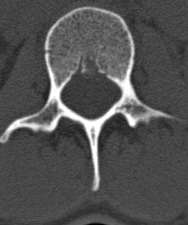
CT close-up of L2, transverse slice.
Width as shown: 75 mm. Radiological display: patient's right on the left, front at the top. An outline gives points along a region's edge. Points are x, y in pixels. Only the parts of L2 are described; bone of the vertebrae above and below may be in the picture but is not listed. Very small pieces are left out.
- Of L2, the slice shows the vertebral body, both pedicles, both transverse processes, both laminae with the pars regions and the spinous process.
- The interpedicular distance on this slice is about 22 mm.
Position of the vertebral body of L2: outline 82,6 105,8 125,19 136,44 131,77 112,82 93,74 77,75 68,84 49,81 43,58 47,31 57,18.
Position of the right pedicle of L2: outline 50,81 67,84 61,96 63,106 46,105.
Position of the left pedicle of L2: outline 129,77 139,101 119,100 121,92 114,82.
Right transverse process of L2: outline 30,114 34,114 33,129 21,128 16,130 8,142 0,143 0,135 11,122.
The left transverse process of L2 is at outline 151,108 162,111 172,117 171,119 153,118 151,114.
Right lamina and pars region of L2: outline 45,105 65,105 84,117 92,119 93,133 86,134 81,125 66,118 59,122 57,130 52,133 33,132 31,130 34,124 34,113.
Left lamina and pars region of L2: outline 118,100 140,100 144,102 151,108 152,117 150,122 148,124 141,122 135,128 131,128 121,114 117,114 104,125 100,133 93,133 92,119 102,115.
Position of the spinous process of L2: outline 94,132 100,133 101,183 98,191 91,190 93,172 90,147 86,135.